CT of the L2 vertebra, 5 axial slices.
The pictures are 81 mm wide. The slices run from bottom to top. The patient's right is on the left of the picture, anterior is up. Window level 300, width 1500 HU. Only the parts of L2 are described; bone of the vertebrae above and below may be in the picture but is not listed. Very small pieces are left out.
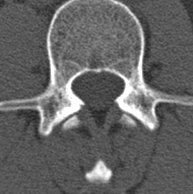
Image 1, axial, parts of L2: both inferior articular processes and the spinous process.
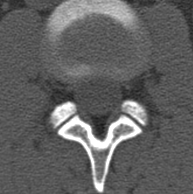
Image 2, axial, parts of L2: both laminae, both inferior articular processes and the spinous process.
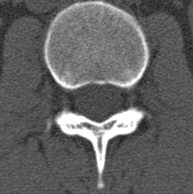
Image 3, axial, parts of L2: the vertebral body, both laminae and the spinous process.
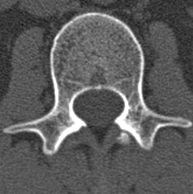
Image 4, axial, parts of L2: the vertebral body, both pedicles, both transverse processes, both superior articular processes and both laminae with the pars regions.
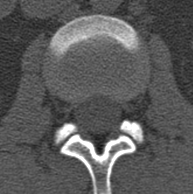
Image 5, axial, parts of L2: the vertebral body and both superior articular processes.
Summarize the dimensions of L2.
Summary: Widths on image 4: right pedicle about 8 mm, left pedicle about 8 mm. The interpedicular distance on image 4 is about 21 mm. The vertebral body measures about 40 mm across at its waist and 32 mm from front to back.